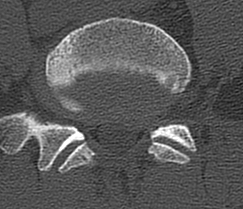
Lumbar spine CT, cropped around L5, axial slice.
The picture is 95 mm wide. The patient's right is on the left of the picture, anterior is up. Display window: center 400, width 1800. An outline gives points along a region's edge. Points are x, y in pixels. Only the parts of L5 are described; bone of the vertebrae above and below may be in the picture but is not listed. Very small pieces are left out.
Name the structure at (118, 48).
The vertebral body of L5.
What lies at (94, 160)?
The right lamina of L5.
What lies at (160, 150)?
The left inferior articular process of L5.
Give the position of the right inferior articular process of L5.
Outline 86,141 92,149 92,157 78,168 65,173 57,173 57,168 69,152.
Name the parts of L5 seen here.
The vertebral body, the right lamina and both inferior articular processes.